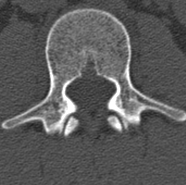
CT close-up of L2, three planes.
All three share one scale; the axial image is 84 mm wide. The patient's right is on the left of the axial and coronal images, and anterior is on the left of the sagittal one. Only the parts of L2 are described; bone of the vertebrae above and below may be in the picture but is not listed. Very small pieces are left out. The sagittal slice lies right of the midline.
Image 1, axial, parts of L2: the vertebral body, both pedicles, both transverse processes, both superior articular processes and both laminae with the pars regions.
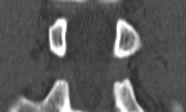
Image 2, coronal, parts of L2: both pedicles.
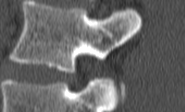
Image 3, sagittal, parts of L2: the vertebral body, the right pedicle, the right superior articular process, the right lamina and pars region and the right inferior articular process.
Widths on image 1: right pedicle about 8 mm, left pedicle about 8 mm. On image 1 the pedicles lie about 22 mm apart.